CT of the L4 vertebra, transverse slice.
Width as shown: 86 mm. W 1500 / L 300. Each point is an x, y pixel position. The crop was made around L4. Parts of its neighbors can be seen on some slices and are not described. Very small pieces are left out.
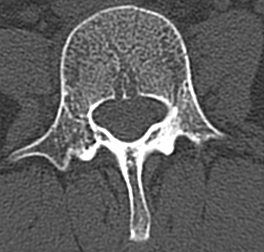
The vertebral body of L4 is at (124, 52).
Right pedicle of L4: (67, 119).
Left pedicle of L4: (189, 111).
Position of the right transverse process of L4: (43, 146).
Position of the left transverse process of L4: (212, 133).
Position of the right lamina and pars region of L4: (83, 145).
Position of the left lamina and pars region of L4: (159, 137).
The spinous process of L4 is at (140, 220).
The slice cuts L4 through the vertebral body, both pedicles, both transverse processes, both laminae with the pars regions and the spinous process.